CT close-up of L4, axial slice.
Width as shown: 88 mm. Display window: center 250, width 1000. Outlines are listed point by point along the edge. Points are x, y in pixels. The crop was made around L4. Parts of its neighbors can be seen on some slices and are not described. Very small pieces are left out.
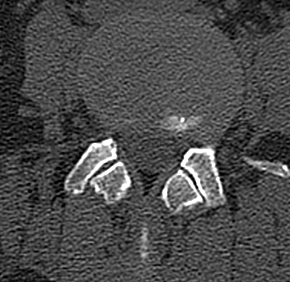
Of L4, the slice shows both laminae and both inferior articular processes.
Position of the right lamina of L4: outline 120,161 127,166 129,177 131,179 130,187 127,191 128,195 126,197 126,198 129,201 120,201 106,205 103,193 108,190 123,174 124,169.
Left lamina of L4: outline 174,173 174,183 179,196 191,205 180,212 169,210 162,201 161,191 165,187 165,181.
Position of the right inferior articular process of L4: outline 119,160 124,168 122,177 109,190 97,195 89,179.
Left inferior articular process of L4: outline 178,170 191,177 201,193 203,203 191,205 181,200 174,184 174,174.